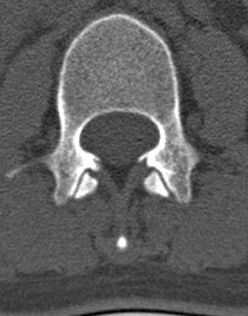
Lumbar spine CT, cropped around L2, axial slice.
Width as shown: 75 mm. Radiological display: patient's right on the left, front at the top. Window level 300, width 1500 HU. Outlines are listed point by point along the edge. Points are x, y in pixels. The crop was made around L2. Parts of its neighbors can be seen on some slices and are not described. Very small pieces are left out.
Position of the vertebral body of L2: outline (117, 12) (164, 38) (178, 70) (181, 108) (151, 121) (122, 113) (90, 124) (58, 117) (58, 74) (71, 39) (93, 19).
Position of the right pedicle of L2: outline (59, 116) (88, 123) (80, 139) (85, 150) (52, 151) (59, 140).
The left pedicle of L2 is at outline (178, 107) (184, 134) (189, 144) (184, 147) (154, 146) (159, 136) (151, 119) (169, 115).
Right transverse process of L2: outline (24, 164) (28, 164) (28, 166) (16, 177) (13, 178) (5, 177) (6, 171) (8, 171) (14, 167) (22, 166).
Position of the right superior articular process of L2: outline (82, 152) (93, 154) (98, 168) (86, 171) (76, 187) (74, 198) (57, 205) (52, 199) (55, 185) (53, 172) (67, 156).
Left superior articular process of L2: outline (157, 149) (182, 154) (191, 167) (196, 166) (191, 180) (191, 202) (178, 202) (170, 195) (162, 176) (145, 163) (146, 153).
Right lamina and pars region of L2: outline (68, 150) (85, 150) (90, 153) (83, 152) (68, 156) (52, 173) (46, 165) (46, 157) (48, 154) (51, 151).
Position of the left lamina and pars region of L2: outline (186, 144) (189, 144) (193, 150) (194, 157) (197, 161) (196, 166) (190, 167) (181, 154) (177, 154) (171, 150) (151, 150) (154, 146) (164, 148) (180, 146) (183, 147).
- The slice cuts L2 through the vertebral body, both pedicles, the right transverse process, both superior articular processes and both laminae with the pars regions.
- On this slice the right pedicle is about 6 mm wide and the left pedicle about 8 mm.